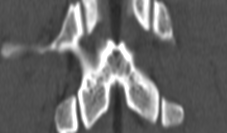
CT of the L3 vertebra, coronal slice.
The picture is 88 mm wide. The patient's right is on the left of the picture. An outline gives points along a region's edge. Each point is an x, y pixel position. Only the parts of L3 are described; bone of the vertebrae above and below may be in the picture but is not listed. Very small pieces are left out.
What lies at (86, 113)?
The right inferior articular process of L3.
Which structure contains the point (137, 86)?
The left lamina and pars region of L3.
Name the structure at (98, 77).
The right lamina and pars region of L3.
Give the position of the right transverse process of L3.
Outline 6,43 20,45 22,50 12,57 4,57 1,49.
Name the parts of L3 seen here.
The right transverse process, both superior articular processes, both laminae with the pars regions and both inferior articular processes.